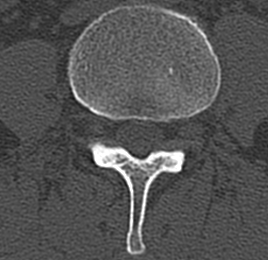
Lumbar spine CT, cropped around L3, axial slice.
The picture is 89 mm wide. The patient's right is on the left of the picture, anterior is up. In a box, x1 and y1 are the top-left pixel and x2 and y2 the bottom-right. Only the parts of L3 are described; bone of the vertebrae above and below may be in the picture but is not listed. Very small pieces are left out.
Of L3, the slice shows the vertebral body, both laminae and the spinous process.
The vertebral body of L3 is at box x1=66 y1=2 x2=222 y2=123.
Right lamina of L3: box x1=88 y1=142 x2=138 y2=182.
The left lamina of L3 is at box x1=138 y1=150 x2=186 y2=182.
Position of the spinous process of L3: box x1=125 y1=181 x2=152 y2=256.